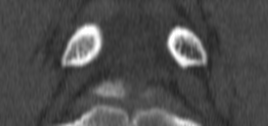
CT close-up of L4, coronal slice.
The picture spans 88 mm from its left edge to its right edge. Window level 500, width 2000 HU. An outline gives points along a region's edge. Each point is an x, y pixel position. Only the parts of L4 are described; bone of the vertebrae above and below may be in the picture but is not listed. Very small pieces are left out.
- The slice cuts L4 through the vertebral body and both pedicles.
Vertebral body of L4: outline (116, 78) (121, 78) (125, 84) (128, 84) (129, 91) (126, 96) (99, 97) (92, 94) (92, 88) (102, 81) (114, 81).
The right pedicle of L4 is at outline (94, 22) (101, 26) (104, 34) (98, 57) (87, 66) (61, 66) (61, 56) (75, 29).
Position of the left pedicle of L4: outline (173, 26) (187, 26) (201, 39) (208, 57) (205, 66) (178, 66) (173, 60) (167, 49).